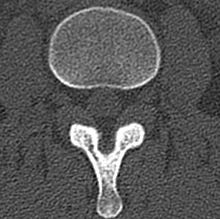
CT of the L3 vertebra, axial slice.
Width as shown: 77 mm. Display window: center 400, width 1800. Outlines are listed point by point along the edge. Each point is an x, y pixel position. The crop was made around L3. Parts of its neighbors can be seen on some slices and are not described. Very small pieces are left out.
Of L3, the slice shows the vertebral body, both laminae and the spinous process.
Position of the vertebral body of L3: outline 89,5 123,8 150,23 162,50 153,82 131,91 74,90 52,77 52,30.
Position of the right lamina of L3: outline 72,123 94,126 100,132 99,149 106,154 107,164 91,163 80,149 71,144 69,129.
The left lamina of L3 is at outline 131,122 144,127 144,142 127,151 121,164 107,164 106,154 114,148 118,128.
Position of the spinous process of L3: outline 92,163 121,164 116,186 123,211 114,218 104,218 97,215 99,189.